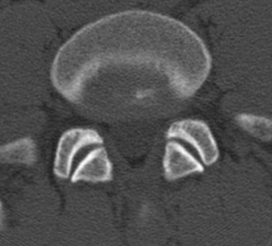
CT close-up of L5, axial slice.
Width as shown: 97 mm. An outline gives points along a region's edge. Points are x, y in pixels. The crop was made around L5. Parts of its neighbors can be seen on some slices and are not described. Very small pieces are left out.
Parts of L5 on this slice: the vertebral body, both laminae, both inferior articular processes and the spinous process.
Position of the vertebral body of L5: outline 119,8 165,12 206,41 215,70 195,96 175,101 150,72 114,69 92,79 77,104 59,97 49,83 55,51 89,21.
Position of the right lamina of L5: outline 107,156 115,165 113,181 96,182 94,179 100,174 100,171 104,170.
Left lamina of L5: outline 163,156 183,174 187,174 173,183 165,182 161,174.
Right inferior articular process of L5: outline 99,146 107,148 104,171 101,171 91,183 72,183 71,175 76,166 89,151.
The left inferior articular process of L5 is at outline 169,141 178,142 190,150 203,163 204,171 191,175 182,174 164,156 165,146.
Spinous process of L5: outline 144,196 146,196 146,198 148,200 148,206 146,208 146,214 144,216 141,216 140,215 141,198.